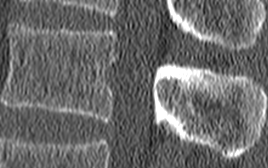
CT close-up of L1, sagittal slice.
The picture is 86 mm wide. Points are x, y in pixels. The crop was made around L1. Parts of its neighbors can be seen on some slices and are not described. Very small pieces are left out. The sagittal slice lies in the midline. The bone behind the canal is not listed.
Parts of L1 on this slice: the vertebral body. The bony canal measures about 13 mm from front to back in the midline.
The vertebral body of L1 is at (60, 70).